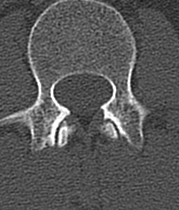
CT of the L1 vertebra, 5 axial slices.
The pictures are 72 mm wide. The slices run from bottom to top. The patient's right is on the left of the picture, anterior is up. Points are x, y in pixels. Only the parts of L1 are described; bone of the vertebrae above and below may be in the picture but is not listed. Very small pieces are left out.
Image 1, axial, parts of L1: right inferior articular process of L1 at (63, 133); left inferior articular process of L1 at (109, 129).
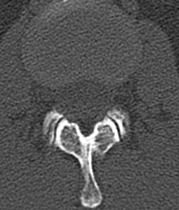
Image 2, axial, parts of L1: right lamina of L1 at (74, 140); left lamina of L1 at (102, 136); right inferior articular process of L1 at (61, 128); left inferior articular process of L1 at (113, 126); spinous process of L1 at (91, 197).
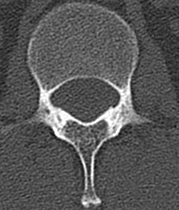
Image 3, axial, parts of L1: vertebral body of L1 at (76, 40); right pedicle of L1 at (44, 104); left pedicle of L1 at (125, 100); right transverse process of L1 at (8, 127); right lamina and pars region of L1 at (72, 130); left lamina and pars region of L1 at (109, 124); spinous process of L1 at (87, 153).
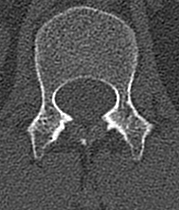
Image 4, axial, parts of L1: vertebral body of L1 at (82, 42); right pedicle of L1 at (48, 100); left pedicle of L1 at (123, 96); right superior articular process of L1 at (39, 144); left superior articular process of L1 at (135, 143); right lamina and pars region of L1 at (51, 121); left lamina and pars region of L1 at (131, 115).
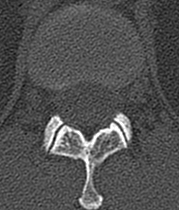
Image 5, axial, parts of L1: vertebral body of L1 at (60, 84); right superior articular process of L1 at (55, 122); left superior articular process of L1 at (120, 118).
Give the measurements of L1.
On image 3 the left pedicle is about 4 mm wide. The bony canal measures about 18 mm from front to back in the midline. The body is about 40 mm wide and 29 mm deep at mid-height.